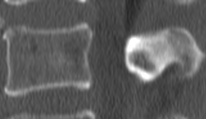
Lumbar spine CT, cropped around L4, sagittal slice.
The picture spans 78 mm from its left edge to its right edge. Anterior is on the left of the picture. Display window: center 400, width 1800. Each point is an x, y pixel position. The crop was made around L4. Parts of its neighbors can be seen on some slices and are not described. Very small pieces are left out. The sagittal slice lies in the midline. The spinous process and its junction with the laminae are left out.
Vertebral body of L4: (37, 59).
Findings: Parts of L4 on this slice: the vertebral body. The body is about 27 mm high at the front, 23 mm centrally and 26 mm at the back. Midline anteroposterior diameter of the bony canal: about 13 mm.